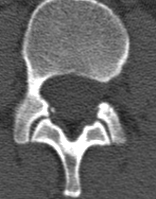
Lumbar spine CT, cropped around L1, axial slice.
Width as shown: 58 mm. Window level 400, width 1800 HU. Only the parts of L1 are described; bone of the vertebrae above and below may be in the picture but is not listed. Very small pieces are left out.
Of L1, the slice shows both laminae, both inferior articular processes and the spinous process.